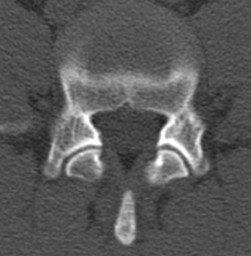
CT close-up of L4, axial slice.
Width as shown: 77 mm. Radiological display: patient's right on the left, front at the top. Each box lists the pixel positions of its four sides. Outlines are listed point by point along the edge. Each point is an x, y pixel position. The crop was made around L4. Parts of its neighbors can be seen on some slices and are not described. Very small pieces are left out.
The right lamina of L4 is at outline (101, 159) (104, 159) (107, 162) (108, 172) (98, 182) (90, 184) (88, 182) (86, 182) (87, 179) (93, 177) (97, 173) (101, 163).
Left lamina of L4: box left=142, top=157, right=159, bottom=187.
Position of the right inferior articular process of L4: box left=64, top=147, right=102, bottom=182.
Position of the left inferior articular process of L4: box left=153, top=148, right=190, bottom=187.
The spinous process of L4 is at box left=113, top=191, right=138, bottom=245.
Parts of L4 on this slice: both laminae, both inferior articular processes and the spinous process.